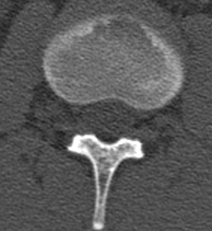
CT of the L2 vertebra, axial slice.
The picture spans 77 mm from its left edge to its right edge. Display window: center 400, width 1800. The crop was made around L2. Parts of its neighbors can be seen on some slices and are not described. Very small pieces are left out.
Findings: The slice cuts L2 through the vertebral body, both laminae and the spinous process.